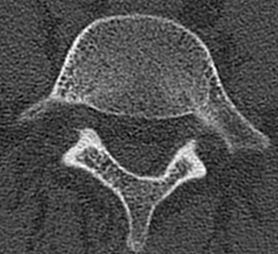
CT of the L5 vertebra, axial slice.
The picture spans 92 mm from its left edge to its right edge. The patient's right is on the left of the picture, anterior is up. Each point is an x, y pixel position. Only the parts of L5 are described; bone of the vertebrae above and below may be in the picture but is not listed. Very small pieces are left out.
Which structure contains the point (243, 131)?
The left transverse process of L5.
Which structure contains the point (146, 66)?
The vertebral body of L5.
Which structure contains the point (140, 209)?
The spinous process of L5.
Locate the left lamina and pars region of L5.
(185, 166).
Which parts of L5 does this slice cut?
The vertebral body, both pedicles, the left transverse process, both laminae with the pars regions and the spinous process.